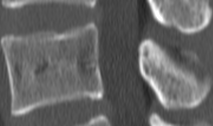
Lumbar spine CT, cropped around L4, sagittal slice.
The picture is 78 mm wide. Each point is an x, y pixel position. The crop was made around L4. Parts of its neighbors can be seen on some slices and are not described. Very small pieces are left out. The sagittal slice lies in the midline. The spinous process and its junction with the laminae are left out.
The slice cuts L4 through the vertebral body. Midline anteroposterior diameter of the bony canal: about 14 mm.
{"vertebral body of L4": "(55, 67)"}